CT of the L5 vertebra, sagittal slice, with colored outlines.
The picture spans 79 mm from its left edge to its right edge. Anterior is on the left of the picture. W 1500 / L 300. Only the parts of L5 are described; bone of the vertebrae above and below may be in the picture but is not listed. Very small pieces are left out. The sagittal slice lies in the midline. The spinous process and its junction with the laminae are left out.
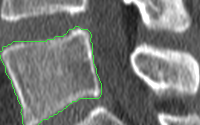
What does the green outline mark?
The vertebral body of L5.